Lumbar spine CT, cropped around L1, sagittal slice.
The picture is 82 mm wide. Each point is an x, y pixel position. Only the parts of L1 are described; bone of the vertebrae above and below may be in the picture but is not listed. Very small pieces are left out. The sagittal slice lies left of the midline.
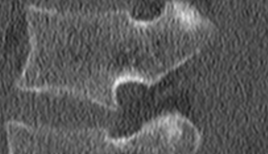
Findings: Parts of L1 on this slice: the vertebral body, the left pedicle, the left superior articular process and the left lamina and pars region.
The vertebral body of L1 is at (72, 55).
Left pedicle of L1: (134, 69).
Left superior articular process of L1: (181, 24).
Position of the left lamina and pars region of L1: (161, 58).